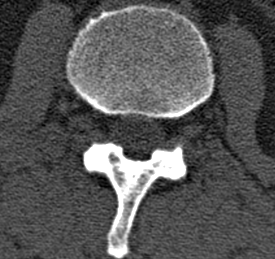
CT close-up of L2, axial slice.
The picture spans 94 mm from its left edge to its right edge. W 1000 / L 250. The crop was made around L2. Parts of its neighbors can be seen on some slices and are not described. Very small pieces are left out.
- The slice cuts L2 through the vertebral body, both laminae and the spinous process.